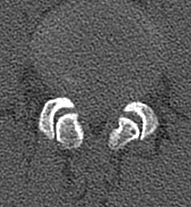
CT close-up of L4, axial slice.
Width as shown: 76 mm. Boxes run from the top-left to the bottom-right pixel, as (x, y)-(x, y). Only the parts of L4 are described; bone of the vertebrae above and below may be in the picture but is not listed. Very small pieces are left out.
Of L4, the slice shows both laminae and both inferior articular processes.
The right lamina of L4 is at box (60, 117)-(84, 150).
The left lamina of L4 is at box (109, 121)-(132, 150).
The right inferior articular process of L4 is at box (55, 111)-(79, 142).
Left inferior articular process of L4: box (119, 116)-(140, 141).